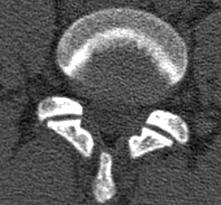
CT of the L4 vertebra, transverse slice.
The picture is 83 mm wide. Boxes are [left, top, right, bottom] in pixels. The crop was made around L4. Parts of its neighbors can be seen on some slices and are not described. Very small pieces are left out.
Position of the vertebral body of L4: box [56, 6, 189, 88].
The right lamina of L4 is at box [65, 127, 94, 157].
The left lamina of L4 is at box [129, 134, 151, 159].
The right inferior articular process of L4 is at box [47, 118, 83, 140].
Position of the left inferior articular process of L4: box [140, 126, 174, 153].
Position of the spinous process of L4: box [92, 160, 116, 203].
The slice cuts L4 through the vertebral body, both laminae, both inferior articular processes and the spinous process.